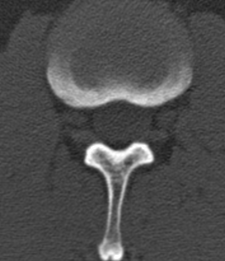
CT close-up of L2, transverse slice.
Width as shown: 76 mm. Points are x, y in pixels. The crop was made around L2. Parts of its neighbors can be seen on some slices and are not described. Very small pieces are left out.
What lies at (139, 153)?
The left lamina of L2.
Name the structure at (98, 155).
The right lamina of L2.
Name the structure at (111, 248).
The spinous process of L2.
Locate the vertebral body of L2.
(76, 93).